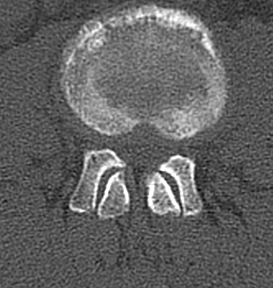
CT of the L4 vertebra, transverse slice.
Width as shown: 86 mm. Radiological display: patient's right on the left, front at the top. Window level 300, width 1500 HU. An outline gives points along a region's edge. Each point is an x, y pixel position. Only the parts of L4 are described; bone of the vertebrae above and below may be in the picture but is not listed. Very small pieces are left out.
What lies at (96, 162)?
The right superior articular process of L4.
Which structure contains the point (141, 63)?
The vertebral body of L4.
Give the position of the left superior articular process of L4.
Outline 176,153 194,157 196,160 197,187 204,201 204,209 199,216 185,219 181,215 179,192 175,183 168,174 157,170 158,164.
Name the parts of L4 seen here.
The vertebral body and both superior articular processes.